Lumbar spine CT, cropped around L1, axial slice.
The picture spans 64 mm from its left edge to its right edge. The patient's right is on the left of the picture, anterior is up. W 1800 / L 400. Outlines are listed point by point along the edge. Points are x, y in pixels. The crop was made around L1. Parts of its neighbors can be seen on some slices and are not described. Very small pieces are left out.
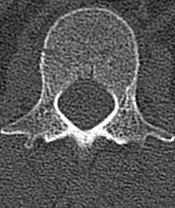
- Parts of L1 on this slice: the vertebral body, both pedicles, both transverse processes and both laminae with the pars regions.
- Widths on this slice: right pedicle about 7 mm, left pedicle about 8 mm.
- On this slice the pedicles lie about 20 mm apart.
The vertebral body of L1 is at outline 89,5 112,9 136,31 137,98 113,100 90,81 76,82 61,97 41,92 38,62 49,27 69,10.
Position of the right pedicle of L1: outline 41,92 60,96 59,108 61,113 32,111.
The left pedicle of L1 is at outline 130,97 136,98 140,113 112,114 114,98.
The right transverse process of L1 is at outline 23,117 23,135 4,136 0,134 3,127.
The left transverse process of L1 is at outline 145,121 168,130 174,135 174,140 163,142 148,136.
Position of the right lamina and pars region of L1: outline 31,110 65,115 85,130 85,147 77,145 72,138 67,137 53,142 44,142 42,139 39,139 27,148 25,146 27,139 23,135 23,123 24,117.
Position of the left lamina and pars region of L1: outline 111,113 140,113 147,125 148,136 145,141 120,145 101,137 91,146 85,147 85,130 90,129.